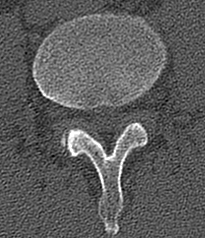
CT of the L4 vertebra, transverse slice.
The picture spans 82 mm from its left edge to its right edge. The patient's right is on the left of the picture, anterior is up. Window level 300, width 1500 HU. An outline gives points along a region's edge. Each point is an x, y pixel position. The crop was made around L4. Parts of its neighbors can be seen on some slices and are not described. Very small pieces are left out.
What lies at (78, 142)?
The right lamina of L4.
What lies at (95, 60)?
The vertebral body of L4.
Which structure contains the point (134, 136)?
The left lamina of L4.
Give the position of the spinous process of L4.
Outline 115,166 123,167 125,209 120,218 120,230 114,237 106,233 96,212 101,195 96,170.